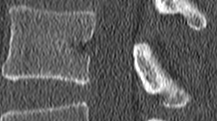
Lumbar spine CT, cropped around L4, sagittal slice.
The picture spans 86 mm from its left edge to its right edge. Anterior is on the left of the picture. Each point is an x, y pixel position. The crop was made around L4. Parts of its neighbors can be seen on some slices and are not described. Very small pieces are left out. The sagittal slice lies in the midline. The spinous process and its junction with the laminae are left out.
Parts of L4 on this slice: the vertebral body. Body height: about 30 mm anterior, 27 mm central, 30 mm posterior. Midline anteroposterior diameter of the bony canal: about 17 mm.
Vertebral body of L4: (43, 45).